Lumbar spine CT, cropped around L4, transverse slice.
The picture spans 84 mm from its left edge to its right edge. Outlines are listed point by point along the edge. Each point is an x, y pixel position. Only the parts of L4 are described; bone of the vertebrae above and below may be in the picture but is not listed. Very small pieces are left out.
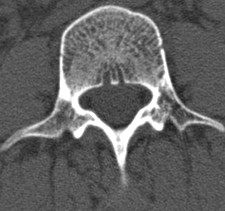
Findings: Parts of L4 on this slice: the vertebral body, both pedicles, both transverse processes, both laminae with the pars regions and the spinous process. Widths on this slice: right pedicle about 9 mm, left pedicle about 9 mm. On this slice the pedicles lie about 26 mm apart.
Vertebral body of L4: outline 103,5 140,11 155,21 172,77 146,86 89,90 60,81 63,30.
The right pedicle of L4 is at outline 60,81 87,89 80,98 80,103 84,108 94,113 67,113 50,116 57,97.
Position of the left pedicle of L4: outline 169,76 178,96 185,106 183,108 176,105 146,106 152,96 145,86 156,83.
The right transverse process of L4 is at outline 50,115 50,126 43,137 25,138 9,150 0,151 2,143 15,132.
Left transverse process of L4: outline 184,106 222,122 224,125 224,132 203,124 187,125 182,118.
The right lamina and pars region of L4 is at outline 95,112 106,123 119,130 120,154 114,153 107,137 95,127 90,127 81,139 74,139 67,131 59,139 42,138 49,128 52,115.
Position of the left lamina and pars region of L4: outline 160,105 177,105 183,108 182,117 188,125 185,131 178,132 169,120 166,121 162,132 156,132 149,124 146,124 137,130 131,139 128,150 121,153 119,151 119,129 125,127 131,121 138,109 144,106.
Spinous process of L4: outline 126,150 127,159 125,171 127,184 126,186 122,186 121,175 116,162 116,154.